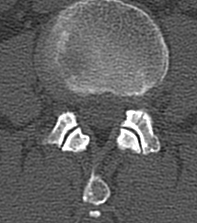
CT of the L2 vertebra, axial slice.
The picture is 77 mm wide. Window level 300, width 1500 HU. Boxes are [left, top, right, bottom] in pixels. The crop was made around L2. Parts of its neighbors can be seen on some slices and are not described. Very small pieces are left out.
{"right lamina of L2": "box [73, 134, 91, 153]", "right inferior articular process of L2": "box [61, 128, 82, 152]", "left inferior articular process of L2": "box [119, 128, 141, 154]", "spinous process of L2": "box [82, 173, 111, 218]"}
Parts of L2 on this slice: the right lamina, both inferior articular processes and the spinous process.